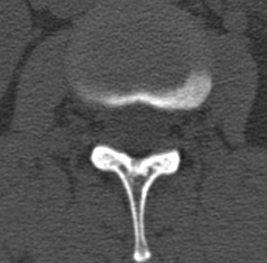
CT close-up of L2, axial slice.
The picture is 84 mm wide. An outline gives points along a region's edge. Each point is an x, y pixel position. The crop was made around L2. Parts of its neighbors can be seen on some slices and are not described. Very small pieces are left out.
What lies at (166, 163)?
The left lamina of L2.
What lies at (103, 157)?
The right lamina of L2.
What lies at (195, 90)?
The vertebral body of L2.
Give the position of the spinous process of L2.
Outline (126, 184) (150, 187) (146, 203) (146, 236) (153, 257) (145, 262) (132, 260) (134, 238) (128, 200) (123, 186).